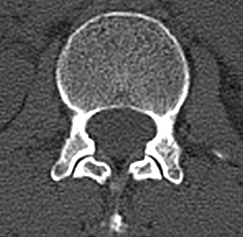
CT of the L2 vertebra, axial slice.
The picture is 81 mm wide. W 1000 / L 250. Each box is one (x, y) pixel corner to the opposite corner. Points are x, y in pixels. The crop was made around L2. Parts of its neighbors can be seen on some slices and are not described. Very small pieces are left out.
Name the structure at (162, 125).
The left pedicle of L2.
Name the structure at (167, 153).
The left superior articular process of L2.
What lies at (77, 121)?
The right pedicle of L2.
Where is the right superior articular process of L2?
Box (49, 130) to (95, 182).
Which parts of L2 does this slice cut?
The vertebral body, both pedicles and both superior articular processes.